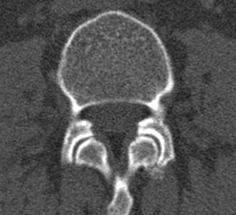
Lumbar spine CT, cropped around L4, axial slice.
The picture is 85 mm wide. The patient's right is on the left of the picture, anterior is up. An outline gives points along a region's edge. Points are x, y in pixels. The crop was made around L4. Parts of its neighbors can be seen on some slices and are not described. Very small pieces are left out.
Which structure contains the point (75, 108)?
The right pedicle of L4.
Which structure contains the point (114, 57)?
The vertebral body of L4.
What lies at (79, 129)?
The right superior articular process of L4.
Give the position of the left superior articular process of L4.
Outline (151, 116) (165, 121) (172, 132) (176, 157) (165, 165) (158, 142) (151, 136) (138, 132) (138, 122).